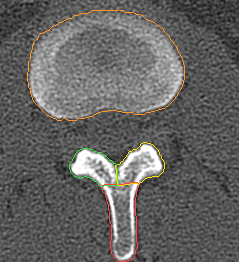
CT close-up of L2, axial slice, with regions outlined in color.
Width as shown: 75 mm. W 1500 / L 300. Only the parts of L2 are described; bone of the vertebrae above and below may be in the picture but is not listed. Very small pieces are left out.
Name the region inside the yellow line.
The left lamina of L2.
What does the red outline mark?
The spinous process of L2.
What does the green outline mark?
The right lamina of L2.
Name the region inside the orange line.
The vertebral body of L2.